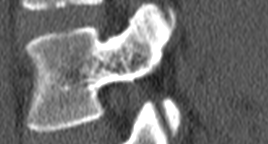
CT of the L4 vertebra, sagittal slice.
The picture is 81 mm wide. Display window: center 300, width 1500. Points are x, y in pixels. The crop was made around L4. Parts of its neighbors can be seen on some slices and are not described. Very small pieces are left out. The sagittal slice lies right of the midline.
The slice cuts L4 through the vertebral body, the right pedicle, the right superior articular process, the right lamina and pars region and the right inferior articular process.
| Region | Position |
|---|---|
| vertebral body of L4 | (65, 93) |
| right pedicle of L4 | (114, 52) |
| right superior articular process of L4 | (147, 27) |
| right lamina and pars region of L4 | (143, 61) |
| right inferior articular process of L4 | (171, 110) |